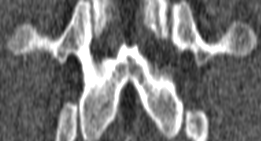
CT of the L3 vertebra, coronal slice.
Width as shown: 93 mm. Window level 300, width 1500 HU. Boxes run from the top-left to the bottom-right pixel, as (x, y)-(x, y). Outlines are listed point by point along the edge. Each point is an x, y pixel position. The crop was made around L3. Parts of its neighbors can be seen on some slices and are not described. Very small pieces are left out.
Of L3, the slice shows both transverse processes, both superior articular processes, both laminae with the pars regions and both inferior articular processes.
Right transverse process of L3: box (7, 24)-(49, 55).
Position of the left transverse process of L3: box (210, 21)-(258, 58).
Position of the right superior articular process of L3: box (67, 0)-(94, 44).
Left superior articular process of L3: box (170, 0)-(197, 44).
Position of the right lamina and pars region of L3: outline (67, 27) (77, 43) (91, 42) (96, 59) (112, 58) (121, 42) (129, 44) (129, 84) (121, 94) (118, 115) (106, 129) (92, 106) (79, 103) (82, 72) (76, 57) (72, 55) (59, 64) (48, 52) (49, 39) (57, 38).
Left lamina and pars region of L3, in 2 parts: box (129, 44)-(180, 126); outline (196, 27) (200, 34) (211, 45) (214, 54) (204, 67) (198, 67) (195, 64) (190, 50) (176, 51) (173, 46) (173, 41) (178, 41) (180, 44) (188, 41) (194, 34).
Position of the right inferior articular process of L3: box (77, 102)-(106, 140).
Position of the left inferior articular process of L3: box (158, 99)-(185, 140).